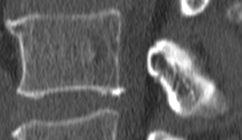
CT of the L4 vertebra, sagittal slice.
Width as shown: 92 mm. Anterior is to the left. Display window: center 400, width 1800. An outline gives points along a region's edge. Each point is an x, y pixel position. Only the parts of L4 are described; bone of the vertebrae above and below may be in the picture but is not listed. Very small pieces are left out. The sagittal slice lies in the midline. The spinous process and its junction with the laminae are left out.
Parts of L4 on this slice: the vertebral body. Body height: about 32 mm anterior, 32 mm central, 34 mm posterior.
Vertebral body of L4: outline 107,8 123,16 121,96 17,96 21,55 3,21 26,13.